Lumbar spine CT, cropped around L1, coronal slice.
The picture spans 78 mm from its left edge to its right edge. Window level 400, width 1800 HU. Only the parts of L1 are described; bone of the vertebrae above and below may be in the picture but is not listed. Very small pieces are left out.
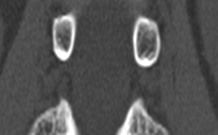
Findings: Parts of L1 on this slice: both pedicles. On this slice the right pedicle is about 9 mm wide and the left pedicle about 11 mm. The interpedicular distance on this slice is about 20 mm.